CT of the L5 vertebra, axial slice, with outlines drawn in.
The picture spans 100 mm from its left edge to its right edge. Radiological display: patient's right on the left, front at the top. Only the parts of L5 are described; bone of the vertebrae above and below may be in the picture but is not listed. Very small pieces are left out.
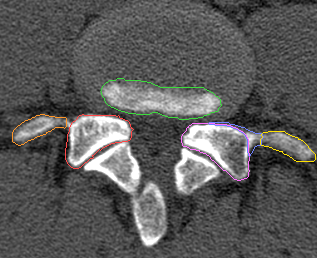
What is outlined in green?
The vertebral body of L5.
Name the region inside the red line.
The right superior articular process of L5.
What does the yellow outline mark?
The left transverse process of L5.
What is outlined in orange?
The right transverse process of L5.
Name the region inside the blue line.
The left lamina and pars region of L5.
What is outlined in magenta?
The left superior articular process of L5.